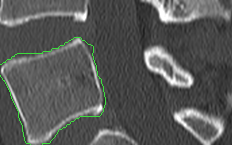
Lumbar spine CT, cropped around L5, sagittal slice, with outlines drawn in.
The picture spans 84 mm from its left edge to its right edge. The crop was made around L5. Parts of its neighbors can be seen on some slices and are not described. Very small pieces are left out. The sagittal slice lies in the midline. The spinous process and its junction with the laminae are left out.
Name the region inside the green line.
The vertebral body of L5.